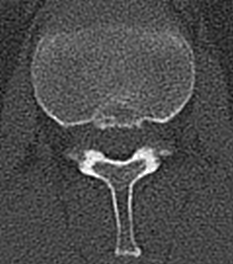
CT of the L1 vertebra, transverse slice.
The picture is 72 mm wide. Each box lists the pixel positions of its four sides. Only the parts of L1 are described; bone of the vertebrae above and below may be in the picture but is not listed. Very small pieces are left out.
Of L1, the slice shows the vertebral body, both laminae and the spinous process.
{"vertebral body of L1": "box left=29, top=17, right=197, bottom=131", "right lamina of L1": "box left=68, top=148, right=121, bottom=190", "left lamina of L1": "box left=119, top=144, right=172, bottom=188", "spinous process of L1": "box left=109, top=187, right=142, bottom=257"}